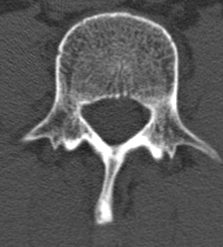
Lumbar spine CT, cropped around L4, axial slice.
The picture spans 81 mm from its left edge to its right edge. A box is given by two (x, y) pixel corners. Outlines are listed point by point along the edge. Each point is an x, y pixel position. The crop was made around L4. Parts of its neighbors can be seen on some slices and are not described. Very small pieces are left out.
- The slice cuts L4 through the vertebral body, both pedicles, both transverse processes, both laminae with the pars regions and the spinous process.
- Widths on this slice: right pedicle about 11 mm, left pedicle about 11 mm.
- On this slice the pedicles lie about 24 mm apart.
Vertebral body of L4: box (54, 10)-(179, 108).
The right pedicle of L4 is at box (43, 94)-(91, 127).
Left pedicle of L4: box (141, 99)-(185, 131).
Right transverse process of L4: box (18, 119)-(47, 143).
Left transverse process of L4: outline (182, 127) (190, 129) (217, 150) (222, 162) (211, 161) (199, 151) (182, 146) (179, 142) (179, 133).
Position of the right lamina and pars region of L4: box (44, 125)-(113, 163).
The left lamina and pars region of L4 is at box (112, 130)-(182, 165).
The spinous process of L4 is at box (93, 162)-(122, 227).